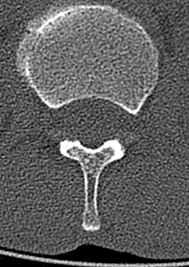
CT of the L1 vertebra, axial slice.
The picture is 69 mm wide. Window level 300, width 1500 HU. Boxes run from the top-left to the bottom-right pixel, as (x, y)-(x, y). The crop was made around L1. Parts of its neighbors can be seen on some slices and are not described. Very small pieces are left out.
The vertebral body of L1 is at box (13, 1)-(160, 114).
The right lamina of L1 is at box (58, 139)-(93, 171).
Left lamina of L1: box (92, 138)-(126, 171).
The spinous process of L1 is at box (80, 170)-(102, 232).
Parts of L1 on this slice: the vertebral body, both laminae and the spinous process.